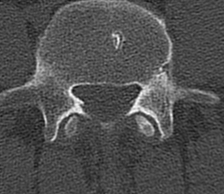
CT close-up of L4, 7 axial slices.
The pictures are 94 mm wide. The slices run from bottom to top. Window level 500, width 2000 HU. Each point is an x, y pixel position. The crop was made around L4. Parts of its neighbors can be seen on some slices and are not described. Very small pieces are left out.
Image 1, axial, parts of L4: right inferior articular process of L4 at (71, 130); left inferior articular process of L4 at (145, 126).
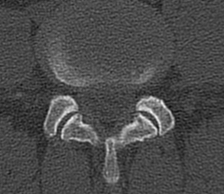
Image 2, axial, parts of L4: right lamina of L4 at (86, 133); left lamina of L4 at (129, 134); right inferior articular process of L4 at (70, 127); left inferior articular process of L4 at (143, 124); spinous process of L4 at (111, 170).
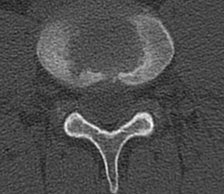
Image 3, axial, parts of L4: vertebral body of L4 at (56, 50); right lamina of L4 at (77, 126); left lamina of L4 at (143, 123); spinous process of L4 at (110, 152).
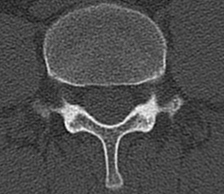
Image 4, axial, parts of L4: vertebral body of L4 at (107, 44); right pedicle of L4 at (68, 108); left pedicle of L4 at (158, 102); right lamina and pars region of L4 at (74, 122); left lamina and pars region of L4 at (136, 121); spinous process of L4 at (114, 180).
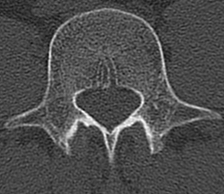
Image 5, axial, parts of L4: vertebral body of L4 at (107, 48); right pedicle of L4 at (54, 100); left pedicle of L4 at (162, 98); right transverse process of L4 at (32, 117); left transverse process of L4 at (189, 113); right superior articular process of L4 at (63, 134); left superior articular process of L4 at (155, 134); right lamina and pars region of L4 at (48, 119); left lamina and pars region of L4 at (165, 119); spinous process of L4 at (110, 141).
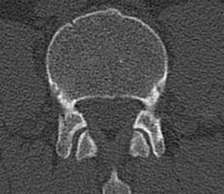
Image 6, axial, parts of L4: vertebral body of L4 at (106, 54); right pedicle of L4 at (63, 105); left pedicle of L4 at (148, 106); right superior articular process of L4 at (69, 124); left superior articular process of L4 at (151, 123).
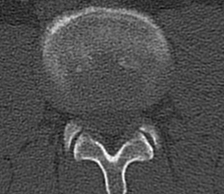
Image 7, axial, parts of L4: vertebral body of L4 at (77, 40); right superior articular process of L4 at (73, 126); left superior articular process of L4 at (149, 128).
Widths on image 5: right pedicle about 13 mm, left pedicle about 14 mm. On image 5 the pedicles lie about 26 mm apart. The bony canal measures about 14 mm from front to back in the midline. The body is about 52 mm wide and 35 mm deep at mid-height.